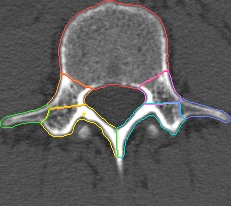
CT close-up of L4, transverse slice, with regions outlined in color.
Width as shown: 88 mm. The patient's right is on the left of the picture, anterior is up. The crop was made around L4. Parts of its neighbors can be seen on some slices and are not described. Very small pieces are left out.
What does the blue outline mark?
The left transverse process of L4.
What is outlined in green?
The right transverse process of L4.
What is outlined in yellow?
The right lamina and pars region of L4.
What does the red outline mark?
The vertebral body of L4.
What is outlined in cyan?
The left lamina and pars region of L4.
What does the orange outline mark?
The right pedicle of L4.
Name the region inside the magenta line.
The left pedicle of L4.